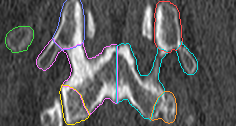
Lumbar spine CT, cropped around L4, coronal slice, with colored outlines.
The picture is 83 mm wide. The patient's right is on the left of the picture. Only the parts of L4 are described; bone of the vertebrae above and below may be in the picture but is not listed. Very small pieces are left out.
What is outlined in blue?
The right superior articular process of L4.
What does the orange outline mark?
The left inferior articular process of L4.
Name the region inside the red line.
The left superior articular process of L4.
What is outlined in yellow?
The right inferior articular process of L4.
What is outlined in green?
The right transverse process of L4.